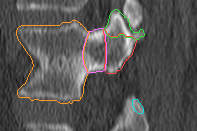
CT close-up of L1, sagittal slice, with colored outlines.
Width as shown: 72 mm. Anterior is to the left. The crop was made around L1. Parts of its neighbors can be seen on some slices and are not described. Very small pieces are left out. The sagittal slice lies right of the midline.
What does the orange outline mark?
The vertebral body of L1.
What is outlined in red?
The right lamina and pars region of L1.
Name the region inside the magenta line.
The right pedicle of L1.
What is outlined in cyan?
The right inferior articular process of L1.
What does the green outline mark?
The right superior articular process of L1.